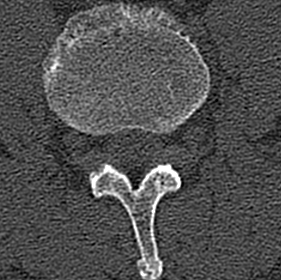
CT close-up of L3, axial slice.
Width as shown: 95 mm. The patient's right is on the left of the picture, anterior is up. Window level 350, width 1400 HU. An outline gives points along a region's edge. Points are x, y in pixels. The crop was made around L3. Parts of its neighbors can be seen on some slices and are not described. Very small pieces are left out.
The vertebral body of L3 is at outline 120,5 166,11 198,43 210,67 210,98 170,133 96,137 68,128 45,104 42,63 68,19.
Right lamina of L3: outline 103,163 113,164 125,172 135,187 140,182 143,208 125,210 112,198 96,199 92,196 87,175.
The left lamina of L3 is at outline 158,163 171,163 181,173 182,188 167,195 157,208 143,207 140,181.
Spinous process of L3: outline 143,207 157,208 156,236 164,261 163,275 158,279 141,279 135,266 139,252 126,210.
- The slice cuts L3 through the vertebral body, both laminae and the spinous process.